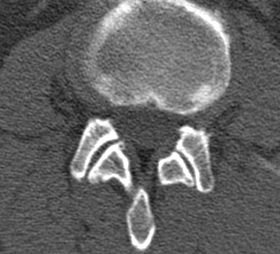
CT close-up of L2, transverse slice.
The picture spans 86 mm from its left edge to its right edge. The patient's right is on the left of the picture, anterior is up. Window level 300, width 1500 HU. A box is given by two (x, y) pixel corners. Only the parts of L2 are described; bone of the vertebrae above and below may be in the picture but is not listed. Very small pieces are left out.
The slice cuts L2 through both laminae, both inferior articular processes and the spinous process.
Right lamina of L2: box (103, 154)-(133, 190).
Position of the left lamina of L2: box (156, 156)-(179, 186).
The right inferior articular process of L2 is at box (86, 143)-(123, 184).
Position of the left inferior articular process of L2: box (168, 150)-(194, 187).
The spinous process of L2 is at box (124, 189)-(157, 251).